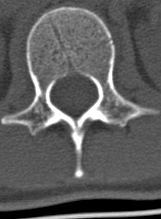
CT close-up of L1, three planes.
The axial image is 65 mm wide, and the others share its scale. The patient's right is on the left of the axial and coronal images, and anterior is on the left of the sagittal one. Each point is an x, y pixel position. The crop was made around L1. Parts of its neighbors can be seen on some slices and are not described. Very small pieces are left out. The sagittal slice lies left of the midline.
Image 1, axial, parts of L1: vertebral body of L1 at (68, 40); right pedicle of L1 at (42, 95); left pedicle of L1 at (106, 89); right transverse process of L1 at (17, 118); left transverse process of L1 at (137, 110); right lamina and pars region of L1 at (37, 117); left lamina and pars region of L1 at (116, 112); spinous process of L1 at (77, 138).
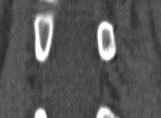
Image 2, coronal, parts of L1: vertebral body of L1 at (44, 21); right pedicle of L1 at (42, 40); left pedicle of L1 at (105, 33).
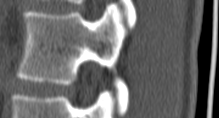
Image 3, sagittal, parts of L1: vertebral body of L1 at (49, 54); left pedicle of L1 at (88, 43); left superior articular process of L1 at (113, 18); left lamina and pars region of L1 at (111, 44); left inferior articular process of L1 at (121, 93).
- On image 1 the right pedicle is about 6 mm wide and the left pedicle about 8 mm.
- On image 1 the pedicles lie about 18 mm apart.
- The bony canal measures about 15 mm from front to back in the midline.